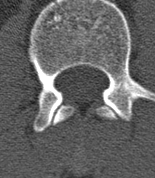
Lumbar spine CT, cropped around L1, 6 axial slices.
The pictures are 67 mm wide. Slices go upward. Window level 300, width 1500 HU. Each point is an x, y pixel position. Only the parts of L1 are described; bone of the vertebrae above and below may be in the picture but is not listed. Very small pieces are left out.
Image 1, axial, parts of L1: right inferior articular process of L1 at (62, 113); left inferior articular process of L1 at (103, 111).
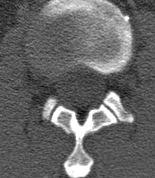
Image 2, axial, parts of L1: right lamina of L1 at (67, 120); left lamina of L1 at (93, 123); right inferior articular process of L1 at (57, 111); left inferior articular process of L1 at (108, 117); spinous process of L1 at (78, 163).
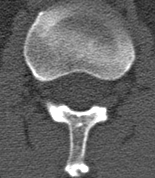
Image 3, axial, parts of L1: vertebral body of L1 at (53, 48); right lamina of L1 at (60, 113); left lamina of L1 at (87, 119); spinous process of L1 at (75, 165).
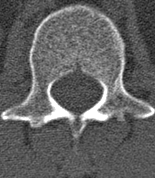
Image 4, axial, parts of L1: vertebral body of L1 at (77, 38); right pedicle of L1 at (38, 91); left pedicle of L1 at (116, 88); right transverse process of L1 at (16, 112); left transverse process of L1 at (142, 110); right lamina and pars region of L1 at (37, 112); left lamina and pars region of L1 at (106, 108).
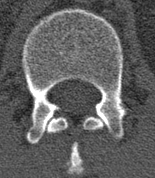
Image 5, axial, parts of L1: vertebral body of L1 at (69, 44); right pedicle of L1 at (38, 93); left pedicle of L1 at (113, 91); right superior articular process of L1 at (42, 113); left superior articular process of L1 at (114, 124); left lamina and pars region of L1 at (116, 104).
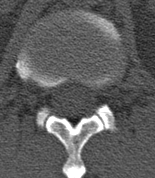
Image 6, axial, parts of L1: vertebral body of L1 at (107, 27); right superior articular process of L1 at (42, 115); left superior articular process of L1 at (104, 112).
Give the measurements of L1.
Widths on image 4: right pedicle about 9 mm, left pedicle about 10 mm. On image 4 the pedicles lie about 22 mm apart. The bony canal measures about 16 mm from front to back in the midline. The body is about 42 mm wide and 29 mm deep at mid-height.